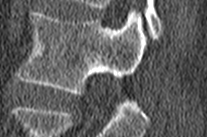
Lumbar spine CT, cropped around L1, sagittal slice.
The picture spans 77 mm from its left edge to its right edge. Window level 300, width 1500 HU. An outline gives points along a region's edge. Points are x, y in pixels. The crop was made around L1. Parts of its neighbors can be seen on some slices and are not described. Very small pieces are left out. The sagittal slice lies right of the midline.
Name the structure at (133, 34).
The right superior articular process of L1.
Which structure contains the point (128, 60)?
The right lamina and pars region of L1.
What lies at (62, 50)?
The vertebral body of L1.
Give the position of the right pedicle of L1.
Outline (105, 28) (116, 30) (117, 35) (114, 75) (93, 73) (91, 69) (94, 54) (103, 38).